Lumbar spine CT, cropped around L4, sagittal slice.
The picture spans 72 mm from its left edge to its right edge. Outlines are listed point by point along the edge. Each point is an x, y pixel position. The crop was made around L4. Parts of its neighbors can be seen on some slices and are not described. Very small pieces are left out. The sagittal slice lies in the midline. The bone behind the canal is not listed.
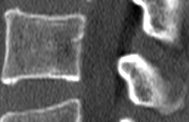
Of L4, the slice shows the vertebral body. The bony canal measures about 15 mm from front to back in the midline.
The vertebral body of L4 is at outline (13, 7) (31, 15) (84, 15) (87, 21) (80, 53) (82, 83) (69, 84) (56, 78) (25, 78) (16, 86) (1, 83) (6, 54) (3, 16).